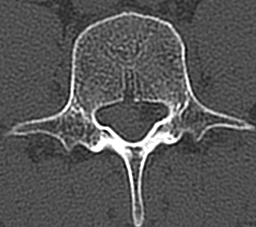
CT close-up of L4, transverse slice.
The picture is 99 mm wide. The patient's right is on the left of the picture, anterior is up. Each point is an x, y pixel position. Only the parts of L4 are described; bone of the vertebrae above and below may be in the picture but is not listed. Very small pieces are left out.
The vertebral body of L4 is at (129, 57).
The right pedicle of L4 is at (77, 106).
The left pedicle of L4 is at (184, 102).
Position of the right transverse process of L4: (24, 127).
Position of the left transverse process of L4: (214, 119).
Right lamina and pars region of L4: (92, 134).
Position of the left lamina and pars region of L4: (168, 130).
Spinous process of L4: (135, 175).
Findings: The slice cuts L4 through the vertebral body, both pedicles, both transverse processes, both laminae with the pars regions and the spinous process. The interpedicular distance on this slice is about 26 mm.